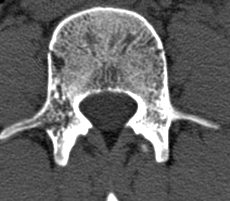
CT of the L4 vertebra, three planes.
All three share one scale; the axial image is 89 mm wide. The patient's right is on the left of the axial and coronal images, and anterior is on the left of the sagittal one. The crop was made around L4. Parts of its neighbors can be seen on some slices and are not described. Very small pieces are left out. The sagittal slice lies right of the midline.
Image 1, axial, parts of L4: the vertebral body, both pedicles, both transverse processes, both superior articular processes and both laminae with the pars regions.
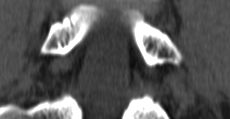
Image 2, coronal, parts of L4: the vertebral body and both pedicles.
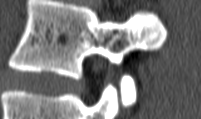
Image 3, sagittal, parts of L4: the vertebral body, the right pedicle, the right superior articular process, the right lamina and pars region and the right inferior articular process.
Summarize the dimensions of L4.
On image 1 the right pedicle is about 14 mm wide.